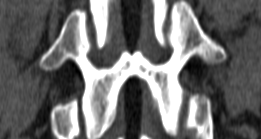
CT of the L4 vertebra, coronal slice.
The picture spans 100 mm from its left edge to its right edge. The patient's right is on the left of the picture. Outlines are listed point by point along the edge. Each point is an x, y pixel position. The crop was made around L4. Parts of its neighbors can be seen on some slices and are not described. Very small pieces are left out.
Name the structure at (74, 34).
The right superior articular process of L4.
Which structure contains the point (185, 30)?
The left superior articular process of L4.
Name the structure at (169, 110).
The left inferior articular process of L4.
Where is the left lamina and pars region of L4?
Outline (203, 33) (225, 48) (225, 64) (205, 67) (197, 58) (193, 58) (179, 76) (179, 81) (186, 92) (171, 91) (157, 110) (152, 106) (148, 87) (137, 78) (130, 78) (130, 51) (143, 49) (155, 64) (162, 64) (167, 61) (172, 49) (193, 49) (203, 40) (200, 38).
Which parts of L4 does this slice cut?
Both superior articular processes, both laminae with the pars regions and both inferior articular processes.